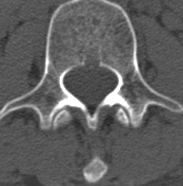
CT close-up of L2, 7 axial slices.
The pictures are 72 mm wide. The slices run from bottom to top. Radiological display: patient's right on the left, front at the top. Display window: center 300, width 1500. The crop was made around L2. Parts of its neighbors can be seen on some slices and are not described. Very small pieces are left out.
Image 1, axial, parts of L2: both inferior articular processes and the spinous process.
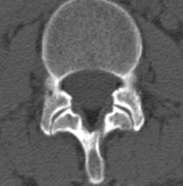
Image 2, axial, parts of L2: both laminae, both inferior articular processes and the spinous process.
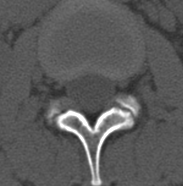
Image 3, axial, parts of L2: both laminae and the spinous process.
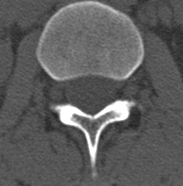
Image 4, axial, parts of L2: the vertebral body, both laminae and the spinous process.
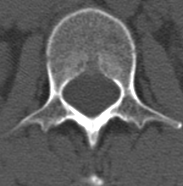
Image 5, axial, parts of L2: the vertebral body, both pedicles, both transverse processes, both laminae with the pars regions and the spinous process.
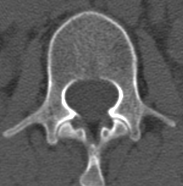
Image 6, axial, parts of L2: the vertebral body, both pedicles, both transverse processes, both superior articular processes and both laminae with the pars regions.
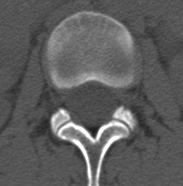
Image 7, axial, parts of L2: the vertebral body and both superior articular processes.
Summary: On image 6 the right pedicle is about 8 mm wide and the left pedicle about 9 mm. On image 6 the pedicles lie about 20 mm apart. The bony canal measures about 15 mm from front to back in the midline.